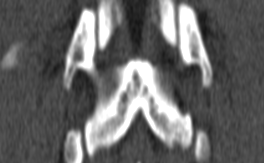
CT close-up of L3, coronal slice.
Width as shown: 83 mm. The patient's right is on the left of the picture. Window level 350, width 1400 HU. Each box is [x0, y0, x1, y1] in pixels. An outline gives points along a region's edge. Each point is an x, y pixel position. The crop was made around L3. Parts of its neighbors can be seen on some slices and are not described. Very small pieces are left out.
Findings: Parts of L3 on this slice: the right transverse process, both superior articular processes, both laminae with the pars regions and both inferior articular processes.
The right transverse process of L3 is at box [2, 43, 23, 69].
Position of the right superior articular process of L3: box [69, 9, 98, 63].
Position of the left superior articular process of L3: box [177, 3, 204, 60].
Right lamina and pars region of L3: outline 68,46 71,56 78,63 91,59 95,55 98,73 107,91 111,91 115,87 116,67 124,64 128,59 135,59 136,117 126,135 110,148 101,145 96,127 90,119 99,95 92,78 80,70 71,88 66,89 62,84.
Left lamina and pars region of L3, in 2 parts: box [135, 58, 183, 147]; outline 203,44 214,72 213,83 210,88 205,88 201,84 198,68 196,66 182,65 179,54 188,60 194,59 202,53.
Right inferior articular process of L3: box [84, 118, 102, 157].
Left inferior articular process of L3: box [173, 113, 194, 149].